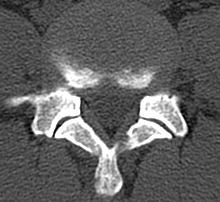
CT close-up of L4, axial slice.
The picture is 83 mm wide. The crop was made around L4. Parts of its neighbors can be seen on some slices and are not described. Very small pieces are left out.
Parts of L4 on this slice: both laminae, both inferior articular processes and the spinous process.